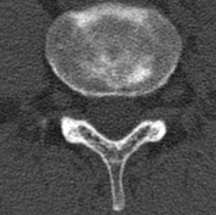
Lumbar spine CT, cropped around L4, axial slice.
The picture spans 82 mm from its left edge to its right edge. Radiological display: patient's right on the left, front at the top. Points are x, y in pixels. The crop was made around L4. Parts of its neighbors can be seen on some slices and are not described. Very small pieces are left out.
The vertebral body of L4 is at (109, 49).
Right lamina of L4: (75, 131).
Left lamina of L4: (148, 131).
The spinous process of L4 is at (115, 167).
- Parts of L4 on this slice: the vertebral body, both laminae and the spinous process.